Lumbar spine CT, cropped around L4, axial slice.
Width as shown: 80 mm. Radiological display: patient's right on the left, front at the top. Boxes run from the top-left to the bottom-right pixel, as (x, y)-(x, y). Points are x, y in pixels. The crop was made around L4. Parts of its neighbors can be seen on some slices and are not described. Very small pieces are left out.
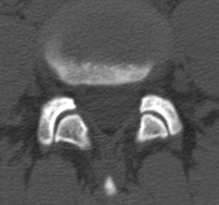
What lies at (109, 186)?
The spinous process of L4.
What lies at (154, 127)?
The left inferior articular process of L4.
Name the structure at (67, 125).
The right inferior articular process of L4.
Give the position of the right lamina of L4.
Box (70, 119)-(91, 150).
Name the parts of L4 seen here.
Both laminae, both inferior articular processes and the spinous process.